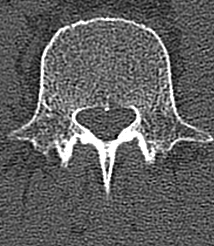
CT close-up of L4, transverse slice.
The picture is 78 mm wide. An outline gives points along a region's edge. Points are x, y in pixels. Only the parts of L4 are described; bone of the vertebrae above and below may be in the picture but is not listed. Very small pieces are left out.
Of L4, the slice shows the vertebral body, both pedicles, both transverse processes, the left superior articular process, both laminae with the pars regions and the spinous process. On this slice the right pedicle is about 15 mm wide and the left pedicle about 15 mm. The interpedicular distance on this slice is about 21 mm.
Position of the vertebral body of L4: outline 100,14 156,29 171,55 175,95 106,112 82,111 38,93 40,54 54,33.
Right pedicle of L4: outline 39,93 81,108 76,118 77,123 36,124 33,116.
The left pedicle of L4 is at outline 170,94 175,96 179,117 174,123 134,122 136,115 131,108.
Position of the right transverse process of L4: outline 33,118 37,124 34,142 15,141 8,137 13,130.
Position of the left transverse process of L4: outline 178,117 208,132 213,141 209,143 178,141 173,123.
The left superior articular process of L4 is at outline 152,149 156,150 155,163 146,164 144,155.
The right lamina and pars region of L4 is at outline 41,123 78,123 90,129 107,142 107,164 100,166 97,152 90,145 79,144 70,160 58,157 54,149 42,155 33,146 37,124.
The left lamina and pars region of L4 is at outline 134,122 173,123 178,143 166,154 153,149 143,156 135,141 124,143 117,149 114,165 107,164 107,142.
Spinous process of L4: outline 103,164 114,165 109,199 105,196 102,182 101,165.